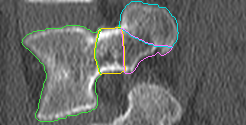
Lumbar spine CT, cropped around L4, sagittal slice, with regions outlined in color.
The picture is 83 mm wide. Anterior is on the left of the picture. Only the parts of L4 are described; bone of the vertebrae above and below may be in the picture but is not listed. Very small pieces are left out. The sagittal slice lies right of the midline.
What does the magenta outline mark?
The right lamina and pars region of L4.
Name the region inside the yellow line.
The right pedicle of L4.
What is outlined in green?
The vertebral body of L4.
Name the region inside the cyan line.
The right superior articular process of L4.